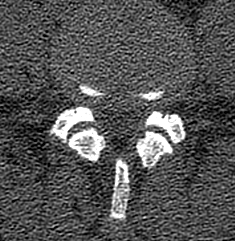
Lumbar spine CT, cropped around L4, axial slice.
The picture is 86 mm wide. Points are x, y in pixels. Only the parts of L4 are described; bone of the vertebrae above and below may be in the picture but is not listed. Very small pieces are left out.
Position of the right lamina of L4: (92, 151).
Left lamina of L4: (148, 156).
Right inferior articular process of L4: (82, 137).
Left inferior articular process of L4: (158, 142).
Spinous process of L4: (118, 206).
- The slice cuts L4 through both laminae, both inferior articular processes and the spinous process.